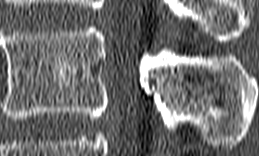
CT close-up of L3, sagittal slice.
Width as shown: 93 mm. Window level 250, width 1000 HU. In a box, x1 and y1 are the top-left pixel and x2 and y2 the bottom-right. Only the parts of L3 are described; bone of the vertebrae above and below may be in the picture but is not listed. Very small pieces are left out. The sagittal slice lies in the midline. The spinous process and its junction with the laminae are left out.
{"vertebral body of L3": "box x1=0 y1=27 x2=109 y2=120"}
The slice cuts L3 through the vertebral body. Body height: about 32 mm anterior, 29 mm central, 34 mm posterior. Midline anteroposterior diameter of the bony canal: about 12 mm.